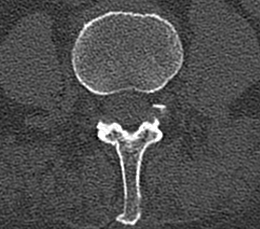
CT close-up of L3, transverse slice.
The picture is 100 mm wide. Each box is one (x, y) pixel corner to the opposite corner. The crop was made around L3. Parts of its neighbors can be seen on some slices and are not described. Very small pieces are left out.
- Parts of L3 on this slice: the vertebral body, both laminae and the spinous process.
Position of the vertebral body of L3: box (71, 11) to (184, 96).
Right lamina of L3: box (96, 121) to (131, 161).
The left lamina of L3 is at box (130, 116) to (164, 159).
Position of the spinous process of L3: box (115, 159) to (143, 226).